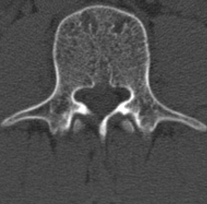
CT of the L3 vertebra, three planes.
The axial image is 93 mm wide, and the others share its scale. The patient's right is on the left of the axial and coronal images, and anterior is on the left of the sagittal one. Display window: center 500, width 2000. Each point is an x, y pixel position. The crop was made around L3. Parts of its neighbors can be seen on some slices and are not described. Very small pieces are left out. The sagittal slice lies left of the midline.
Image 1, axial, parts of L3: vertebral body of L3 at (98, 45); right pedicle of L3 at (62, 93); left pedicle of L3 at (143, 93); right transverse process of L3 at (33, 112); left transverse process of L3 at (165, 113); right superior articular process of L3 at (61, 130); left superior articular process of L3 at (143, 127); right lamina and pars region of L3 at (55, 113); left lamina and pars region of L3 at (148, 113); spinous process of L3 at (103, 133).
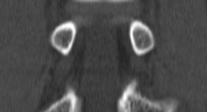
Image 2, coronal, parts of L3: right pedicle of L3 at (62, 38); left pedicle of L3 at (142, 41).
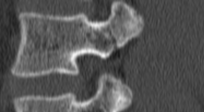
Image 3, sagittal, parts of L3: vertebral body of L3 at (48, 44); left pedicle of L3 at (93, 43); left superior articular process of L3 at (126, 24); left lamina and pars region of L3 at (111, 43).
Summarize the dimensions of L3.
Widths on image 1: right pedicle about 10 mm, left pedicle about 10 mm. On image 1 the pedicles lie about 23 mm apart.